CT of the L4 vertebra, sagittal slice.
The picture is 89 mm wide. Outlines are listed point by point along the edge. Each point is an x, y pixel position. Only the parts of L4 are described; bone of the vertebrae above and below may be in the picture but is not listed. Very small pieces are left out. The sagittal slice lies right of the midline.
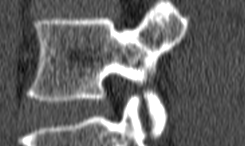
The slice cuts L4 through the vertebral body, the right pedicle, the right superior articular process, the right lamina and pars region and the right inferior articular process.
{"vertebral body of L4": "outline 40,18 113,19 117,29 104,101 51,104 26,98 38,56 33,21", "right pedicle of L4": "outline 117,29 130,29 133,36 133,64 130,79 123,79 121,76 110,76 109,54 112,39", "right superior articular process of L4": "outline 156,0 170,0 189,18 187,35 173,53 149,49 132,28", "right lamina and pars region of L4": "outline 130,29 135,30 143,44 162,55 156,82 159,95 144,95 129,81 133,63 133,37", "right inferior articular process of L4": "outline 146,94 159,95 168,111 165,131 156,141 152,141 149,135 149,120 144,101"}